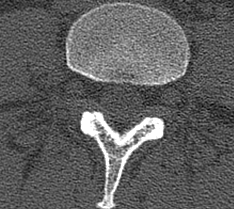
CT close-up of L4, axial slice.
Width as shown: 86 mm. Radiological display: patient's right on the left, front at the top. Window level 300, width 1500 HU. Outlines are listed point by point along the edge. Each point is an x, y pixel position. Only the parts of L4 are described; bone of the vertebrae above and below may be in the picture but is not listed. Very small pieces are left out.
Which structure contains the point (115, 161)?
The spinous process of L4.
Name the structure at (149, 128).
The left lamina of L4.
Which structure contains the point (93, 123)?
The right lamina of L4.
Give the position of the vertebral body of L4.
Outline 117,0 159,7 183,26 193,59 184,75 166,87 139,87 97,83 67,67 63,41 73,21.